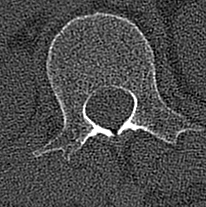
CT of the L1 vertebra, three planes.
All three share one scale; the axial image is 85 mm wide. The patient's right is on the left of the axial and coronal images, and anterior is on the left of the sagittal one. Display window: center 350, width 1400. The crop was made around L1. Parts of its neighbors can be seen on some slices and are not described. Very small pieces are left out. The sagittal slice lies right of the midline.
Image 1, axial, parts of L1: the vertebral body, both pedicles, both transverse processes, the right superior articular process and both laminae with the pars regions.
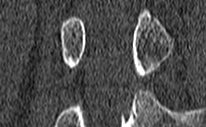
Image 2, coronal, parts of L1: the right pedicle, the left transverse process, the left superior articular process and the left lamina and pars region.
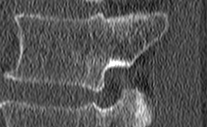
Image 3, sagittal, parts of L1: the vertebral body, the right pedicle, the right superior articular process and the right lamina and pars region.
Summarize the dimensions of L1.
On image 1 the right pedicle is about 10 mm wide and the left pedicle about 12 mm. On image 1 the pedicles lie about 19 mm apart.